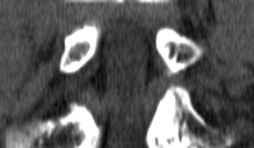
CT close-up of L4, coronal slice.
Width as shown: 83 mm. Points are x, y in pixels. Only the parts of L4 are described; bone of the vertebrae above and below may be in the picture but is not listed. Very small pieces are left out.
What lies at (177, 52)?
The left pedicle of L4.
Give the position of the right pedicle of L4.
(79, 47).
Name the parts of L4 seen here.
Both pedicles.
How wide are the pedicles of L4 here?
Widths on this slice: right pedicle about 11 mm, left pedicle about 13 mm.